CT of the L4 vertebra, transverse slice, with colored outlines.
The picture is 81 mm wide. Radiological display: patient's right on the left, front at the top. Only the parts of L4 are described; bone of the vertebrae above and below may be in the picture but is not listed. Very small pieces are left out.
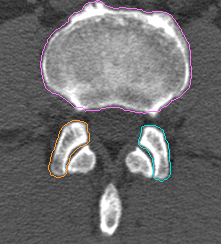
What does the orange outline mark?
The right superior articular process of L4.
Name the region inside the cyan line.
The left superior articular process of L4.
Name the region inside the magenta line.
The vertebral body of L4.